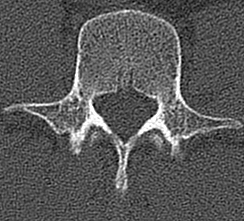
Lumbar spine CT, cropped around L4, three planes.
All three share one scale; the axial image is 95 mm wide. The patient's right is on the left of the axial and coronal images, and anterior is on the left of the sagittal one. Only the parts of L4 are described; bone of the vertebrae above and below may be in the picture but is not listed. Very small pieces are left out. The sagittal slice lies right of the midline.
Image 1, axial, parts of L4: the vertebral body, both pedicles, both transverse processes, both superior articular processes, both laminae with the pars regions and the spinous process.
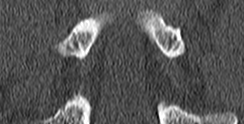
Image 2, coronal, parts of L4: the vertebral body and both pedicles.
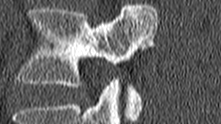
Image 3, sagittal, parts of L4: the vertebral body, the right pedicle, the right superior articular process, the right lamina and pars region and the right inferior articular process.
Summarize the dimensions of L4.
On image 1 the right pedicle is about 11 mm wide and the left pedicle about 11 mm. On image 1 the pedicles lie about 24 mm apart. Midline anteroposterior diameter of the bony canal: about 17 mm.